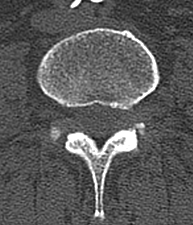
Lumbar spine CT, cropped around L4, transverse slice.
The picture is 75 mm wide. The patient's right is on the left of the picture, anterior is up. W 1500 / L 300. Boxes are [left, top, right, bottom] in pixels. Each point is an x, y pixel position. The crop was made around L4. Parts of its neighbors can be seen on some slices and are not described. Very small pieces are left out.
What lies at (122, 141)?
The left lamina of L4.
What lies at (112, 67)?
The vertebral body of L4.
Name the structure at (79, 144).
The right lamina of L4.
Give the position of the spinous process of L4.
Box [88, 166, 109, 221].